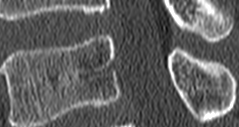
CT close-up of L5, sagittal slice.
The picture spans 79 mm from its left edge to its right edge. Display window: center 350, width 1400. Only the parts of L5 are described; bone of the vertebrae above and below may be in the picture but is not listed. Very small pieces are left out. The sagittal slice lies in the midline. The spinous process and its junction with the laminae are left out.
Findings: Parts of L5 on this slice: the vertebral body. Body height: about 26 mm anterior, 22 mm central, 24 mm posterior.